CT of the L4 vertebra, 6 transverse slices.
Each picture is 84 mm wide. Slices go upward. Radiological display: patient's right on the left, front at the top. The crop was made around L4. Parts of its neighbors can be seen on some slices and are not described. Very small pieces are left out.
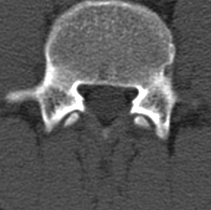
Image 1, axial, parts of L4: both inferior articular processes.
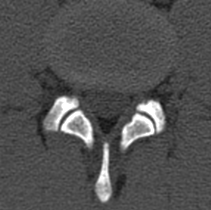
Image 2, axial, parts of L4: both laminae, both inferior articular processes and the spinous process.
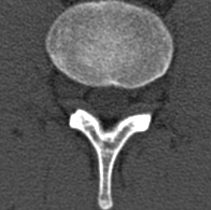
Image 3, axial, parts of L4: the vertebral body, both laminae and the spinous process.
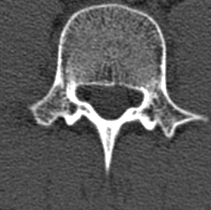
Image 4, axial, parts of L4: the vertebral body, both pedicles, both transverse processes, both laminae with the pars regions and the spinous process.
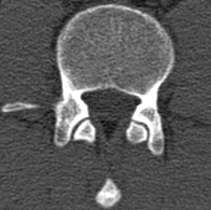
Image 5, axial, parts of L4: the vertebral body, both pedicles, the right transverse process, both superior articular processes and the right lamina and pars region.
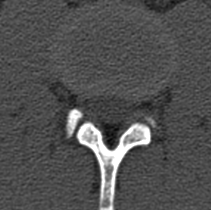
Image 6, axial, parts of L4: the right superior articular process.
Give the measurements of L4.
Summary: Widths on image 4: right pedicle about 10 mm, left pedicle about 10 mm. The interpedicular distance on image 4 is about 26 mm. Midline anteroposterior diameter of the bony canal: about 12 mm. The body is about 45 mm wide and 34 mm deep at mid-height.